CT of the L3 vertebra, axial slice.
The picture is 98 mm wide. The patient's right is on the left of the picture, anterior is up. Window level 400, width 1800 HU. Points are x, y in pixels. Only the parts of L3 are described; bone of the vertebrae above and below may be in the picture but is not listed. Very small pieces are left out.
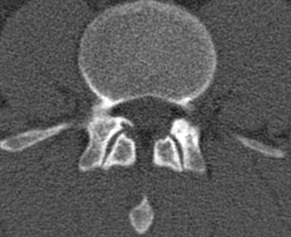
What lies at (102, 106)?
The right pedicle of L3.
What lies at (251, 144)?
The left transverse process of L3.
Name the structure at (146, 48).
The vertebral body of L3.
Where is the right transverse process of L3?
(17, 143).